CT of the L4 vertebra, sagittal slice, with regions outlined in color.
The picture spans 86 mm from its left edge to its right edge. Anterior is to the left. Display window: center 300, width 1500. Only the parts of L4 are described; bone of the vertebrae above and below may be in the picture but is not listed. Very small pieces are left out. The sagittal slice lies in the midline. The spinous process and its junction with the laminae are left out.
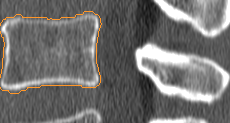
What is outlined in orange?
The vertebral body of L4.